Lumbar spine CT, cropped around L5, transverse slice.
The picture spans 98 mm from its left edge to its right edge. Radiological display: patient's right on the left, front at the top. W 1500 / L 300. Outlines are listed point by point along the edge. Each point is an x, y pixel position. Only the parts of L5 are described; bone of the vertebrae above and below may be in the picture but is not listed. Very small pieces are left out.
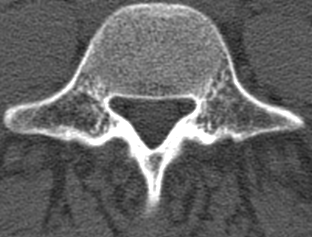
Position of the vertebral body of L5: outline 157,0 190,2 211,16 233,49 238,76 192,101 154,104 115,99 72,76 109,12.
Position of the right pedicle of L5: outline 73,76 114,96 116,99 111,102 113,111 67,112 63,106 53,102 51,96 65,87.
The left pedicle of L5 is at outline 234,76 257,100 249,112 194,111 192,99.
Position of the right transverse process of L5: outline 50,97 67,111 53,135 17,135 4,127 3,112 9,104.
The left transverse process of L5 is at outline 257,99 301,114 306,127 289,133 250,130 246,115.
Right lamina and pars region of L5: outline 114,110 130,119 146,142 154,146 154,170 140,171 122,140 88,150 80,144 65,144 50,136 62,123 66,112.
The left lamina and pars region of L5 is at outline 194,108 196,112 249,112 249,127 261,132 243,143 224,140 219,144 196,145 187,142 170,167 154,170 154,145 182,115.
Spinous process of L5: outline 146,169 165,169 161,204 151,217 147,217 147,190 141,171.
Findings: The slice cuts L5 through the vertebral body, both pedicles, both transverse processes, both laminae with the pars regions and the spinous process.